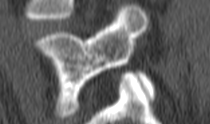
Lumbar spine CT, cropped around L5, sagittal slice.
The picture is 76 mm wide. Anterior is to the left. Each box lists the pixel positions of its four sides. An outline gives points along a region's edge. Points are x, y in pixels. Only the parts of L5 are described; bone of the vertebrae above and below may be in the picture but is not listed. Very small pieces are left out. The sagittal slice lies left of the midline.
Findings: The slice cuts L5 through the vertebral body, the left pedicle, the left superior articular process, the left lamina and pars region and the left inferior articular process.
The vertebral body of L5 is at box left=33, top=31, right=84, bottom=117.
Left pedicle of L5: box left=78, top=29, right=104, bottom=87.
The left superior articular process of L5 is at box left=101, top=4, right=150, bottom=41.
Left lamina and pars region of L5: box left=103, top=32, right=137, bottom=68.
Position of the left inferior articular process of L5: outline (137, 72) (146, 73) (154, 84) (153, 89) (157, 93) (155, 102) (150, 102) (148, 93).